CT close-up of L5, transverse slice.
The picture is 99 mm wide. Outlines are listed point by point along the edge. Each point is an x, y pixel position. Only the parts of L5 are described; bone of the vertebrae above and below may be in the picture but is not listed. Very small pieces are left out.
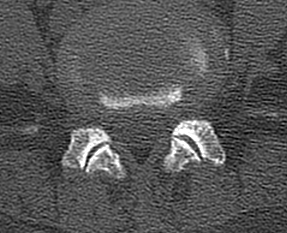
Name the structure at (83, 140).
The right superior articular process of L5.
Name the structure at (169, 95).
The vertebral body of L5.
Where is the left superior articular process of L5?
Outline 188,118 208,119 212,122 227,155 224,167 203,160 198,147 189,137 181,135 174,136 172,139 174,126.
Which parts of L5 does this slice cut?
The vertebral body and both superior articular processes.